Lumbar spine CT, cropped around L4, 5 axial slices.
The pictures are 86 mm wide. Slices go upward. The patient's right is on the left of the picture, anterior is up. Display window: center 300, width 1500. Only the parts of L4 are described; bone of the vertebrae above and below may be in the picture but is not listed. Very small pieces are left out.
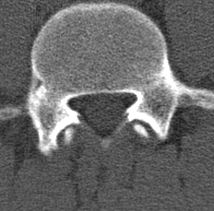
Image 1, axial, parts of L4: both inferior articular processes.
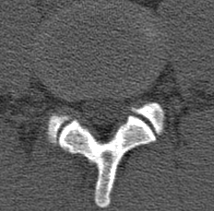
Image 2, axial, parts of L4: both laminae, both inferior articular processes and the spinous process.
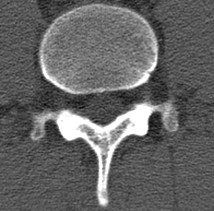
Image 3, axial, parts of L4: the vertebral body, the left pedicle, the right lamina, the left lamina and pars region and the spinous process.
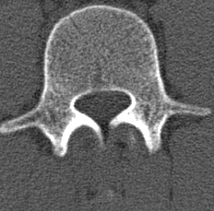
Image 4, axial, parts of L4: the vertebral body, both pedicles, both transverse processes, both superior articular processes and both laminae with the pars regions.
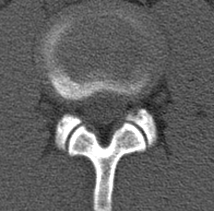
Image 5, axial, parts of L4: the vertebral body and both superior articular processes.
On image 4 the right pedicle is about 14 mm wide and the left pedicle about 15 mm. The interpedicular distance on image 4 is about 23 mm. Midline anteroposterior diameter of the bony canal: about 12 mm. The body is about 49 mm wide and 35 mm deep at mid-height.